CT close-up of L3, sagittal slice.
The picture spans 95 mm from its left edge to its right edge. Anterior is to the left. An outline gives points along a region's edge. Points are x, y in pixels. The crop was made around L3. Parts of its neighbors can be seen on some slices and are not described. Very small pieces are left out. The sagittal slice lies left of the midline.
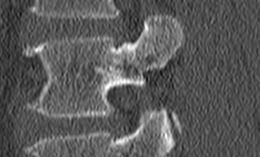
Vertebral body of L3: outline 92,35 115,39 109,63 113,88 108,96 116,106 115,114 54,120 30,112 26,105 37,98 44,71 36,57 25,57 21,48 59,37.
Position of the left pedicle of L3: outline 125,41 137,43 133,83 113,88 109,58 116,45.
Position of the left superior articular process of L3: outline 158,13 178,18 186,30 183,47 169,63 137,40 144,18.
Left lamina and pars region of L3: outline 136,40 158,57 168,62 163,70 153,71 148,75 146,87 134,87 132,84.
Position of the left inferior articular process of L3: outline 174,112 180,119 182,127 181,133 176,131 172,122 171,114.
- Parts of L3 on this slice: the vertebral body, the left pedicle, the left superior articular process, the left lamina and pars region and the left inferior articular process.